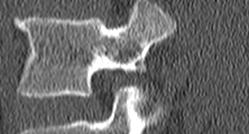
Lumbar spine CT, cropped around L4, sagittal slice.
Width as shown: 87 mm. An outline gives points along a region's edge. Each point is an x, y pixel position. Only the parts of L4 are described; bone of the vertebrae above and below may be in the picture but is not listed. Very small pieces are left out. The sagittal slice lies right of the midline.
Vertebral body of L4: outline 30,15 100,18 106,24 101,70 93,77 91,96 25,98 17,93 28,41 13,19.
Position of the right pedicle of L4: outline 106,27 122,27 122,66 117,71 101,69 100,51.
The right superior articular process of L4 is at outline 135,0 162,6 177,21 176,33 152,47 131,41 121,27.
Right lamina and pars region of L4: outline 122,30 135,43 151,46 146,59 146,69 142,72 121,70.
Parts of L4 on this slice: the vertebral body, the right pedicle, the right superior articular process and the right lamina and pars region.